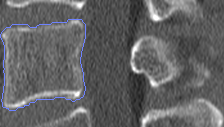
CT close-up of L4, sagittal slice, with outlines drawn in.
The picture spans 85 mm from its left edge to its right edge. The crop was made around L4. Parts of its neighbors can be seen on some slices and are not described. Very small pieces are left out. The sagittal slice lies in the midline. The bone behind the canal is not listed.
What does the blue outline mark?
The vertebral body of L4.